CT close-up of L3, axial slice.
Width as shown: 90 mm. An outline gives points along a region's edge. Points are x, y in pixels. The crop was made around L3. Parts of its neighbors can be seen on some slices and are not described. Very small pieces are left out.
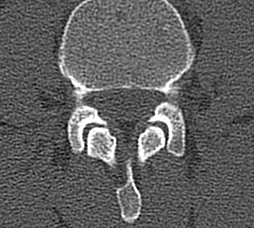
Position of the right lamina of L3: outline (106, 127) (118, 140) (114, 168) (92, 157).
Left lamina of L3: outline (147, 128) (158, 153) (140, 166) (137, 158) (137, 142) (139, 134).
The right inferior articular process of L3 is at outline (101, 122) (106, 122) (107, 127) (94, 155) (89, 157) (86, 154) (87, 133) (91, 127) (100, 126).
Position of the left inferior articular process of L3: outline (151, 123) (163, 128) (166, 135) (167, 146) (159, 153) (146, 129).
The spinous process of L3 is at outline (128, 172) (132, 172) (142, 195) (141, 214) (132, 223) (121, 218) (116, 200) (116, 189) (125, 183).
- Of L3, the slice shows both laminae, both inferior articular processes and the spinous process.